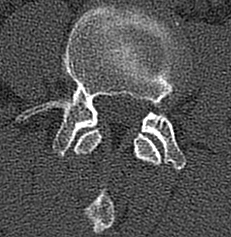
Lumbar spine CT, cropped around L3, transverse slice.
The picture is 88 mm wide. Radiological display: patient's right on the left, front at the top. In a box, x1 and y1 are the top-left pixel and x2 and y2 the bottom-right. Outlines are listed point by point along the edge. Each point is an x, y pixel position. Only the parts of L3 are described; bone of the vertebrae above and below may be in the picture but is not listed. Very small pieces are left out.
The slice cuts L3 through both laminae, both inferior articular processes and the spinous process.
The right lamina of L3 is at outline 99,133 102,134 101,143 95,151 89,153.
The left lamina of L3 is at outline 137,137 139,146 144,157 150,163 142,162 137,159 133,154 133,146 132,145 133,143 132,143 133,139.
The right inferior articular process of L3 is at box x1=74 y1=128 x2=99 y2=155.
Position of the left inferior articular process of L3: box x1=137 y1=133 x2=162 y2=165.
Spinous process of L3: box x1=85 y1=189 x2=116 y2=233.